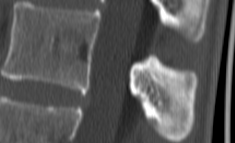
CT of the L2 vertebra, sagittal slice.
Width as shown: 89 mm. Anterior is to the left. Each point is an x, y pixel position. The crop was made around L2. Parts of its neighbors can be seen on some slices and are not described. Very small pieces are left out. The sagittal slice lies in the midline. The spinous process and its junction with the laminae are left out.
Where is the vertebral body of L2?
(55, 45).
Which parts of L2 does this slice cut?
The vertebral body.